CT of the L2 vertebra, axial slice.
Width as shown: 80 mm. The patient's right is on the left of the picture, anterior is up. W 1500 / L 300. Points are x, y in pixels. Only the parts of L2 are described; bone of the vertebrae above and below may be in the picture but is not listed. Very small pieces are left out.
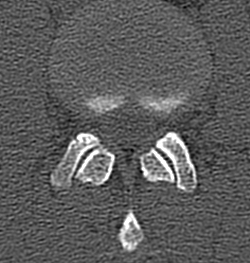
Findings: Of L2, the slice shows both laminae, both inferior articular processes and the spinous process.
Position of the right lamina of L2: (105, 169).
Left lamina of L2: (145, 167).
Right inferior articular process of L2: (87, 170).
Position of the left inferior articular process of L2: (162, 171).
The spinous process of L2 is at (130, 235).